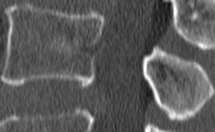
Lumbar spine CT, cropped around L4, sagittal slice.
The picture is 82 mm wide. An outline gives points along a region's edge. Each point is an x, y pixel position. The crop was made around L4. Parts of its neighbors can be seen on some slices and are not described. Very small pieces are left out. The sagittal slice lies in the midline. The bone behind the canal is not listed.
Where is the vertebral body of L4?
Outline 23,2 106,15 92,86 53,81 12,89 1,83 8,30 4,8.
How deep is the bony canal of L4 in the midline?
Midline anteroposterior diameter of the bony canal: about 18 mm.